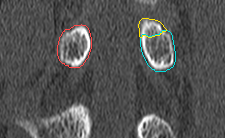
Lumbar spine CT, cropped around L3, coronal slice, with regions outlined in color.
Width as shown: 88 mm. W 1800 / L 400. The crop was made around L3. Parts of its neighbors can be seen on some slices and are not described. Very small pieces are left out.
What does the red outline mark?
The right pedicle of L3.
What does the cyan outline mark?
The left pedicle of L3.
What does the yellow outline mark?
The vertebral body of L3.